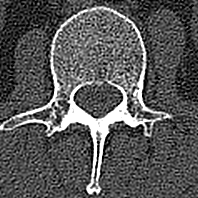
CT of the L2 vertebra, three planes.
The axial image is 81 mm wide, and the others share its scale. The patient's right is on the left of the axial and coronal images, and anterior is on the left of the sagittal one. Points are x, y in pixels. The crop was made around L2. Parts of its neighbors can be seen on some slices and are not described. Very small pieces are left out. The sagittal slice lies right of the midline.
Image 1, axial, parts of L2: vertebral body of L2 at (96, 46); right pedicle of L2 at (60, 98); left pedicle of L2 at (134, 98); right transverse process of L2 at (10, 124); left transverse process of L2 at (159, 115); right lamina and pars region of L2 at (53, 118); left lamina and pars region of L2 at (134, 117); spinous process of L2 at (98, 139).
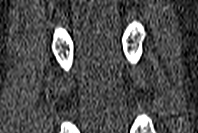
Image 2, coronal, parts of L2: right pedicle of L2 at (62, 47); left pedicle of L2 at (132, 42).
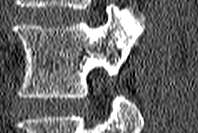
Image 3, sagittal, parts of L2: vertebral body of L2 at (56, 58); right pedicle of L2 at (98, 42); right superior articular process of L2 at (125, 24); right lamina and pars region of L2 at (117, 54).
Summary: Widths on image 1: right pedicle about 9 mm, left pedicle about 8 mm. The interpedicular distance on image 1 is about 19 mm. Midline anteroposterior diameter of the bony canal: about 12 mm.